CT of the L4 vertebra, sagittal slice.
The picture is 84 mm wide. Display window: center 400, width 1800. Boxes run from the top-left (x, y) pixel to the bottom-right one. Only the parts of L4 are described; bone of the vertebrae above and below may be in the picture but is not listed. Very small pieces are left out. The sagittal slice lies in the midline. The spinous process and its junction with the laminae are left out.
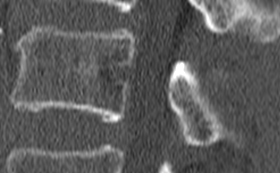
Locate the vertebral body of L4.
Box (8, 25) to (138, 124).
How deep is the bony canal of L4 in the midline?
Midline anteroposterior diameter of the bony canal: about 12 mm.